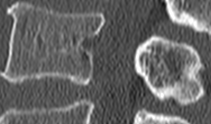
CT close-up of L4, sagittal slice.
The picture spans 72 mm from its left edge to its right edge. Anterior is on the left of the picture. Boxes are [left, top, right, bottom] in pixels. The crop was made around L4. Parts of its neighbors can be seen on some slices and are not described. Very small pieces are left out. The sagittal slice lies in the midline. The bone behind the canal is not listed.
Findings: Parts of L4 on this slice: the vertebral body. The body is about 29 mm high at the front, 24 mm centrally and 26 mm at the back. The bony canal measures about 13 mm from front to back in the midline.
Position of the vertebral body of L4: box [0, 2, 107, 85].